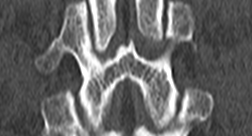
Lumbar spine CT, cropped around L4, coronal slice.
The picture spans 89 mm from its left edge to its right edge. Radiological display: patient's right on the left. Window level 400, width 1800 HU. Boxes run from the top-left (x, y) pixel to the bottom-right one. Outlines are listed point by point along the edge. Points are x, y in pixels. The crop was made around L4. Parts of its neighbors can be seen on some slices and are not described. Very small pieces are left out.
Parts of L4 on this slice: both superior articular processes, both laminae with the pars regions and both inferior articular processes.
{"right superior articular process of L4": "box (61, 0) to (92, 50)", "left superior articular process of L4": "box (166, 0) to (195, 42)", "right lamina and pars region of L4": "outline 61,32 72,48 92,49 102,60 111,58 117,47 128,43 128,80 118,85 106,113 95,95 79,89 81,75 72,56 67,54 53,72 40,72 36,69 34,59 45,51", "left lamina and pars region of L4": "box (128, 39) to (174, 117)", "right inferior articular process of L4": "box (78, 89) to (105, 132)", "left inferior articular process of L4": "box (152, 81) to (179, 128)"}